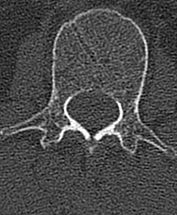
CT close-up of L2, three planes.
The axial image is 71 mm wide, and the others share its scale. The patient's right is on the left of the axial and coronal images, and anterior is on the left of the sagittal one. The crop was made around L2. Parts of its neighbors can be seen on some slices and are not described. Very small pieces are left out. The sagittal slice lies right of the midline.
Image 1, axial, parts of L2: the vertebral body, both pedicles, both transverse processes, both superior articular processes and both laminae with the pars regions.
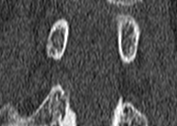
Image 2, coronal, parts of L2: the vertebral body and both pedicles.
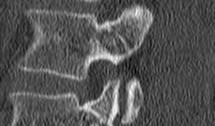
Image 3, sagittal, parts of L2: the vertebral body, the right pedicle, the right superior articular process, the right lamina and pars region and the right inferior articular process.
On image 1 the right pedicle is about 8 mm wide.